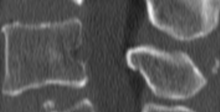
CT of the L4 vertebra, sagittal slice.
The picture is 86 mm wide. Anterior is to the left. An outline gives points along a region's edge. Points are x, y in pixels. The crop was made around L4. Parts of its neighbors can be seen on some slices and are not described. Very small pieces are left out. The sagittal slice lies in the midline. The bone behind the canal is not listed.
Findings: Of L4, the slice shows the vertebral body. Midline anteroposterior diameter of the bony canal: about 16 mm.
Vertebral body of L4: outline 72,17 84,22 80,53 87,65 89,84 84,88 45,86 21,96 3,96 1,26 15,19 61,22.